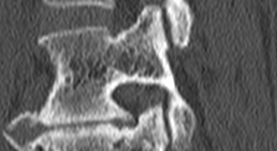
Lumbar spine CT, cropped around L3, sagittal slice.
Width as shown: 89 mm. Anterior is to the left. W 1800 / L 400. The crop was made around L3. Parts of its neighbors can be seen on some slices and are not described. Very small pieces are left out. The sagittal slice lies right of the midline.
Parts of L3 on this slice: the vertebral body, the right pedicle, the right superior articular process, the right lamina and pars region and the right inferior articular process.